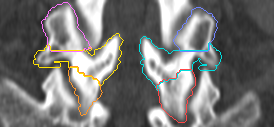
Lumbar spine CT, cropped around L5, coronal slice, with regions outlined in color.
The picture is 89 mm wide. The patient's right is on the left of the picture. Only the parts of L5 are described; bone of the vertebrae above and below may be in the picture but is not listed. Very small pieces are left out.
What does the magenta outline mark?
The right superior articular process of L5.
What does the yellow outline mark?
The right lamina and pars region of L5.
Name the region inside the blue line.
The left superior articular process of L5.
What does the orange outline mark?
The right inferior articular process of L5.
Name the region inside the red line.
The left inferior articular process of L5.
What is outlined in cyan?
The left lamina and pars region of L5.